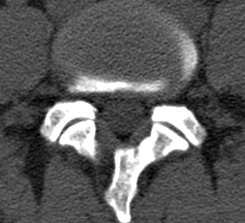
CT of the L4 vertebra, axial slice.
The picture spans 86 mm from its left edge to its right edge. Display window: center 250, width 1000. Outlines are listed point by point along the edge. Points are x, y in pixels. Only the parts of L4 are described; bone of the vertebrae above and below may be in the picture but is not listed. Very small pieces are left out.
Of L4, the slice shows the vertebral body, both laminae, both inferior articular processes and the spinous process.
{"vertebral body of L4": "outline (180, 34) (187, 35) (197, 52) (197, 63) (187, 76) (181, 56)", "right lamina of L4": "outline (96, 127) (98, 154) (95, 162) (79, 155) (77, 150); outline (121, 147) (125, 148) (124, 167) (114, 168) (114, 151)", "left lamina of L4": "outline (152, 130) (167, 157) (145, 168) (124, 167) (125, 148) (136, 147)", "right inferior articular process of L4": "outline (84, 119) (94, 121) (96, 126) (85, 143) (78, 150) (61, 146) (58, 143) (61, 133) (69, 125)", "left inferior articular process of L4": "outline (154, 123) (163, 123) (180, 134) (188, 141) (189, 149) (167, 154) (151, 130)", "spinous process of L4": "outline (120, 167) (144, 168) (138, 180) (138, 193) (131, 203) (130, 222) (120, 222) (105, 201) (114, 168)"}